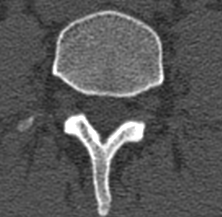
Lumbar spine CT, cropped around L4, axial slice.
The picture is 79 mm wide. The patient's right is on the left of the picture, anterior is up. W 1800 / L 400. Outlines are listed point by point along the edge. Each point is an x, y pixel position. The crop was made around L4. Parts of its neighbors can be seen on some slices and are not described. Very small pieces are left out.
Position of the vertebral body of L4: outline 105,8 125,8 160,31 168,53 165,88 135,100 90,99 51,75 57,28 73,15.
Right transverse process of L4: outline 27,115 32,115 31,128 27,132 20,132 16,122.
Right lamina and pars region of L4: outline 81,111 86,112 90,121 101,132 104,141 102,163 90,163 88,153 81,141 75,137 67,137 62,134 62,120 67,115.
Left lamina of L4: outline 124,119 144,120 147,123 145,140 125,145 112,163 103,163 104,141 114,127.
Position of the spinous process of L4: outline 103,162 112,163 109,176 112,210 107,216 96,215 93,178 89,166 91,163.
The slice cuts L4 through the vertebral body, the right transverse process, the right lamina and pars region, the left lamina and the spinous process.